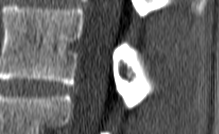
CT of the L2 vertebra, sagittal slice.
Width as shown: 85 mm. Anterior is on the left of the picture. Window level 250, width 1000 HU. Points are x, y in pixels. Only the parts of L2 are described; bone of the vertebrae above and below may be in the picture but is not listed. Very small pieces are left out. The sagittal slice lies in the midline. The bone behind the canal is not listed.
{"vertebral body of L2": "(37, 43)"}
The slice cuts L2 through the vertebral body. Body height: about 30 mm anterior, 27 mm central, 31 mm posterior. The bony canal measures about 14 mm from front to back in the midline.